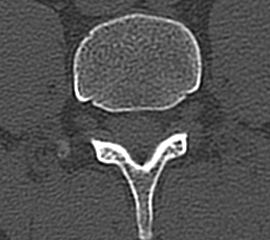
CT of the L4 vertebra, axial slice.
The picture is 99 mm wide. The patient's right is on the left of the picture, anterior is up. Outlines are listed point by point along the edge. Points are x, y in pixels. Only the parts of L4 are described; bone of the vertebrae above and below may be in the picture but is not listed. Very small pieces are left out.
The vertebral body of L4 is at outline (132, 12) (174, 17) (196, 33) (204, 52) (201, 90) (166, 112) (109, 113) (74, 102) (76, 47) (91, 27).
The right lamina of L4 is at outline (92, 137) (125, 145) (133, 158) (142, 163) (142, 182) (128, 185) (116, 166) (99, 164) (94, 157).
The left lamina of L4 is at outline (174, 131) (184, 131) (190, 138) (187, 156) (172, 161) (165, 168) (159, 183) (142, 182) (142, 163) (146, 162) (157, 143).
Spinous process of L4: outline (147, 181) (158, 183) (152, 201) (155, 230) (150, 239) (140, 239) (136, 230) (134, 200) (128, 189) (129, 184).
- Of L4, the slice shows the vertebral body, both laminae and the spinous process.